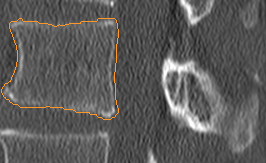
CT close-up of L1, sagittal slice, with colored outlines.
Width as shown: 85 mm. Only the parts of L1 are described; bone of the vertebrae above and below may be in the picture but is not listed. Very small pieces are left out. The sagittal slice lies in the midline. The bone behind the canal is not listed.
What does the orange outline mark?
The vertebral body of L1.